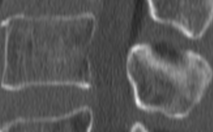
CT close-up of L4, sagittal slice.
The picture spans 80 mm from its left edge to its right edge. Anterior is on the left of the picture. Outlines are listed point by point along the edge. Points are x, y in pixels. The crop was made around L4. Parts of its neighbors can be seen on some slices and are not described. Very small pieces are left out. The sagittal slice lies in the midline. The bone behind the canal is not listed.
Findings: The slice cuts L4 through the vertebral body. The bony canal measures about 12 mm from front to back in the midline.
Position of the vertebral body of L4: outline (20, 12) (31, 18) (95, 14) (98, 26) (90, 51) (95, 76) (91, 90) (0, 90) (4, 47) (0, 20).